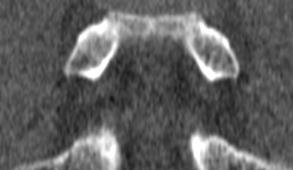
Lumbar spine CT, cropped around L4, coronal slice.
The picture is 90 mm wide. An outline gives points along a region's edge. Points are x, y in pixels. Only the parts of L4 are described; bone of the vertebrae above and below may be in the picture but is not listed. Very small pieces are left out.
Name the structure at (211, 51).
The left pedicle of L4.
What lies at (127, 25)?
The vertebral body of L4.
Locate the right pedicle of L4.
Outline (101, 20) (120, 39) (112, 63) (98, 81) (65, 77) (63, 64) (77, 34).
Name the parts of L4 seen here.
The vertebral body and both pedicles.
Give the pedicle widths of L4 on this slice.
On this slice the right pedicle is about 14 mm wide and the left pedicle about 13 mm.